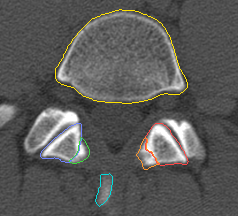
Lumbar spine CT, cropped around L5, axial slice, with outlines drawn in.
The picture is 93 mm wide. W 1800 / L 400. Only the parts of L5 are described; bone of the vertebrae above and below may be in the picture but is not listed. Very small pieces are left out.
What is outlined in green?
The right lamina of L5.
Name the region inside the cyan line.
The spinous process of L5.
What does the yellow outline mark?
The vertebral body of L5.
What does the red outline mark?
The left inferior articular process of L5.
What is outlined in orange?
The left lamina of L5.
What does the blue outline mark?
The right inferior articular process of L5.